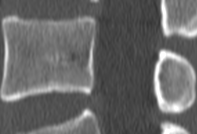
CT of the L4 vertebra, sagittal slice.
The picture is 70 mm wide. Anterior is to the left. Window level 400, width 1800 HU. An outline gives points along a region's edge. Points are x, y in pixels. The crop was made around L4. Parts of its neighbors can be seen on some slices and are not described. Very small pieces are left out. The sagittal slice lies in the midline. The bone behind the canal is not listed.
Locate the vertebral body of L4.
Outline 3,16 94,16 99,30 91,95 54,93 15,104 0,101.
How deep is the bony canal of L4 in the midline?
Midline anteroposterior diameter of the bony canal: about 21 mm.